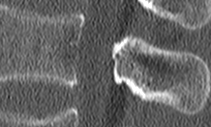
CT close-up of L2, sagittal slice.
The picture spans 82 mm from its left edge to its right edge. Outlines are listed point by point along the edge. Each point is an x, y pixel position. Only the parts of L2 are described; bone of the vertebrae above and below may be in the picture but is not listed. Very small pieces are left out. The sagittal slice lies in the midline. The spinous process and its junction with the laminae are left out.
Parts of L2 on this slice: the vertebral body.
Vertebral body of L2: outline 2,3 29,13 87,14 78,50 80,88 0,84.